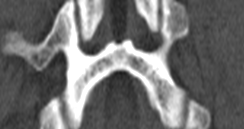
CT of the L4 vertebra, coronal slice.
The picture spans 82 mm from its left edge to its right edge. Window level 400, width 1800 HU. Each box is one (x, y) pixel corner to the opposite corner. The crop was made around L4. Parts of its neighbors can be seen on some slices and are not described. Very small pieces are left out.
- Parts of L4 on this slice: the right transverse process, both superior articular processes, both laminae with the pars regions and both inferior articular processes.
Right transverse process of L4: box (2, 32) to (38, 65).
Position of the right superior articular process of L4: box (52, 0) to (79, 38).
The left superior articular process of L4 is at box (161, 0) to (189, 35).
Position of the right lamina and pars region of L4: box (32, 29) to (122, 101).
The left lamina and pars region of L4 is at box (122, 29) to (189, 109).
Position of the right inferior articular process of L4: box (62, 94) to (87, 128).
Position of the left inferior articular process of L4: box (156, 95) to (186, 128).